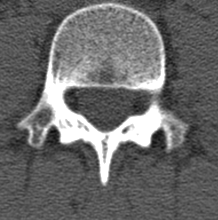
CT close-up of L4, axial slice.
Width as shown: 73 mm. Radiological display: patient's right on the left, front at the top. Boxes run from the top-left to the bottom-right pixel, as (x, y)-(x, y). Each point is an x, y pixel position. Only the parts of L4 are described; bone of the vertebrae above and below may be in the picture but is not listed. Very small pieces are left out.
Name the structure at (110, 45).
The vertebral body of L4.
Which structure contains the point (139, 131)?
The left lamina and pars region of L4.
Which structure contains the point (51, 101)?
The right pedicle of L4.
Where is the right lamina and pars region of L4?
Box (28, 114)-(105, 160).
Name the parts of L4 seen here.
The vertebral body, both pedicles, both transverse processes, both laminae with the pars regions and the spinous process.
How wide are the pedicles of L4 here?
Widths on this slice: right pedicle about 7 mm, left pedicle about 4 mm.